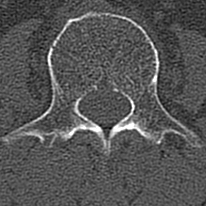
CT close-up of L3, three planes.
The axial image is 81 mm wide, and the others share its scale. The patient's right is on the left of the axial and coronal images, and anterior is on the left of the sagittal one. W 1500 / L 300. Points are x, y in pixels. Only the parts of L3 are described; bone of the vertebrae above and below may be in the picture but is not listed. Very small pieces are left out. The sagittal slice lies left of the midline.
Image 1, axial, parts of L3: vertebral body of L3 at (98, 52); right pedicle of L3 at (57, 104); left pedicle of L3 at (152, 106); right transverse process of L3 at (31, 128); left transverse process of L3 at (173, 125); left superior articular process of L3 at (151, 139); right lamina and pars region of L3 at (58, 125); left lamina and pars region of L3 at (155, 125); spinous process of L3 at (106, 149).
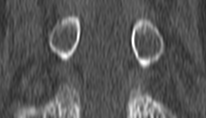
Image 2, coronal, parts of L3: right pedicle of L3 at (64, 39); left pedicle of L3 at (147, 43).
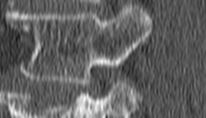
Image 3, sagittal, parts of L3: vertebral body of L3 at (65, 48); left pedicle of L3 at (105, 54); left superior articular process of L3 at (133, 22); left lamina and pars region of L3 at (123, 47).
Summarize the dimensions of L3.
Widths on image 1: right pedicle about 11 mm, left pedicle about 11 mm. On image 1 the pedicles lie about 20 mm apart. Midline anteroposterior diameter of the bony canal: about 12 mm.